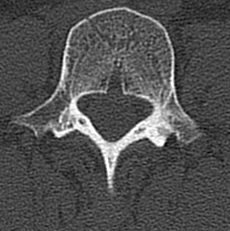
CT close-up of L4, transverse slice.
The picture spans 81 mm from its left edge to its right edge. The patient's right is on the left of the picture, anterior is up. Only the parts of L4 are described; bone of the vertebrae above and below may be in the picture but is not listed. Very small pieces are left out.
The slice cuts L4 through the vertebral body, both pedicles, both transverse processes, both laminae with the pars regions and the spinous process. Widths on this slice: right pedicle about 10 mm, left pedicle about 10 mm.